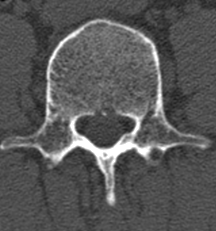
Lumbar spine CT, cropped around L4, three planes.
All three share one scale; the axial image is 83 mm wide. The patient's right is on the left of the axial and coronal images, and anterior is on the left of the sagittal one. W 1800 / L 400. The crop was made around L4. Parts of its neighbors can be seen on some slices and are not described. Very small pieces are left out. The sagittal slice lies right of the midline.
Image 1, axial, parts of L4: the vertebral body, both pedicles, both transverse processes, the right superior articular process, both laminae with the pars regions and the spinous process.
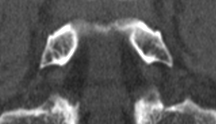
Image 2, coronal, parts of L4: the vertebral body and both pedicles.
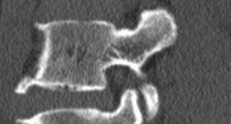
Image 3, sagittal, parts of L4: the vertebral body, the right pedicle, the right superior articular process, the right lamina and pars region and the right inferior articular process.
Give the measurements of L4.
Summary: Widths on image 1: right pedicle about 13 mm, left pedicle about 13 mm. On image 1 the pedicles lie about 21 mm apart. Midline anteroposterior diameter of the bony canal: about 11 mm.